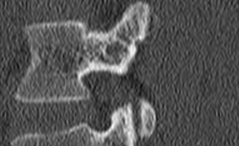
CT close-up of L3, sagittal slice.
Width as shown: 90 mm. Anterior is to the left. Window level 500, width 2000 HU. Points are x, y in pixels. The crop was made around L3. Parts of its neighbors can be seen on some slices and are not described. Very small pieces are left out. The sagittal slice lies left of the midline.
- Parts of L3 on this slice: the vertebral body, the left pedicle, the left superior articular process, the left lamina and pars region and the left inferior articular process.
The vertebral body of L3 is at (59, 55).
Left pedicle of L3: (101, 51).
Position of the left superior articular process of L3: (134, 23).
Position of the left lamina and pars region of L3: (123, 51).
Position of the left inferior articular process of L3: (147, 114).